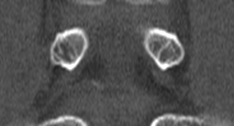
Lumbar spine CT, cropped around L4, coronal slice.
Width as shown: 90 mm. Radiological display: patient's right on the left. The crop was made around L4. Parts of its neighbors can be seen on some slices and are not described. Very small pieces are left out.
The slice cuts L4 through both pedicles. On this slice the right pedicle is about 14 mm wide and the left pedicle about 14 mm. On this slice the pedicles lie about 23 mm apart.